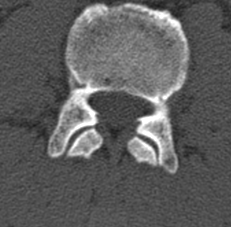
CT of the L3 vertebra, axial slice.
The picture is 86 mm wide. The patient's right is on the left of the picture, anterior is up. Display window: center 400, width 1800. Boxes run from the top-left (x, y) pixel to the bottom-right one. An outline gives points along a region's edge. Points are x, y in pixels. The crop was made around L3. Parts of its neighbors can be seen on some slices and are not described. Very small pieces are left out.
{"vertebral body of L3": "box (64, 2) to (191, 100)", "right pedicle of L3": "box (66, 85) to (93, 105)", "left pedicle of L3": "box (145, 94) to (173, 118)", "right superior articular process of L3": "box (46, 107) to (97, 159)", "left superior articular process of L3": "box (136, 115) to (180, 174)", "right lamina and pars region of L3": "outline 65,102 79,105 90,105 97,111 97,114 87,107 71,108 59,119 60,107"}
Of L3, the slice shows the vertebral body, both pedicles, both superior articular processes and the right lamina and pars region. Width of the right pedicle on this slice: about 7 mm.